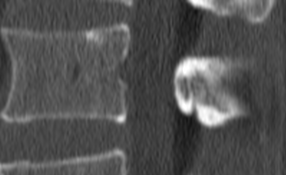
CT of the L2 vertebra, sagittal slice.
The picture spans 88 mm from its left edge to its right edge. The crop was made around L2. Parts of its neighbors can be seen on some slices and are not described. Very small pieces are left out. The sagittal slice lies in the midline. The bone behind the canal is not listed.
Parts of L2 on this slice: the vertebral body. Body height: about 30 mm anterior, 27 mm central, 31 mm posterior.